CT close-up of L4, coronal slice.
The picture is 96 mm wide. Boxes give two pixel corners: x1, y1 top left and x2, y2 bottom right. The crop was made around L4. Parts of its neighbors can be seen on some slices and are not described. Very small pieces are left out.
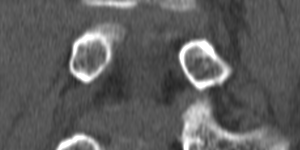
Parts of L4 on this slice: the vertebral body and both pedicles. On this slice the pedicles lie about 23 mm apart.
Position of the vertebral body of L4: box x1=83 y1=23 x2=124 y2=47.
Right pedicle of L4: box x1=69 y1=33 x2=113 y2=83.
Position of the left pedicle of L4: box x1=178 y1=39 x2=232 y2=93.